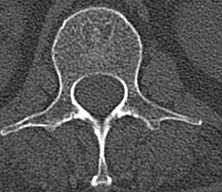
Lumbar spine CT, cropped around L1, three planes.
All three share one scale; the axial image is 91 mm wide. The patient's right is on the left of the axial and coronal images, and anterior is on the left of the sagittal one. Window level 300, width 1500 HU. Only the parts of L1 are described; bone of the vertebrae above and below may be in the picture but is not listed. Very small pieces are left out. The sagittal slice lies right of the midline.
Image 1, axial, parts of L1: the vertebral body, both pedicles, both transverse processes, both laminae with the pars regions and the spinous process.
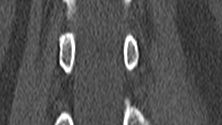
Image 2, coronal, parts of L1: both pedicles.
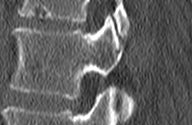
Image 3, sagittal, parts of L1: the vertebral body, the right pedicle, the right superior articular process, the right lamina and pars region and the right inferior articular process.
Summary: Width of the right pedicle on image 1: about 6 mm.